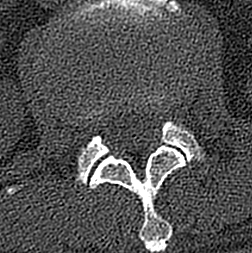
CT of the L1 vertebra, transverse slice.
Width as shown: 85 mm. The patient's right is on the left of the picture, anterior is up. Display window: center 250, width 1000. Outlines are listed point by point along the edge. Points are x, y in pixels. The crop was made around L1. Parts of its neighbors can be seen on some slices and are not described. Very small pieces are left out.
The slice cuts L1 through both laminae, both inferior articular processes and the spinous process.
{"right lamina of L1": "outline (117, 158) (125, 158) (129, 161) (138, 177) (141, 180) (145, 179) (146, 191) (140, 189) (130, 191) (103, 183) (116, 165)", "left lamina of L1": "outline (155, 149) (174, 169) (174, 173) (167, 178) (158, 191) (146, 191) (145, 162)", "right inferior articular process of L1": "outline (109, 155) (118, 157) (113, 171) (101, 185) (90, 187) (89, 181) (94, 169)", "left inferior articular process of L1": "outline (162, 144) (181, 151) (188, 158) (186, 167) (177, 170) (170, 167) (158, 154) (157, 147)", "spinous process of L1": "outline (134, 189) (158, 191) (154, 202) (157, 210) (173, 225) (173, 236) (162, 252) (150, 252) (137, 237) (143, 207) (139, 198) (131, 190)"}